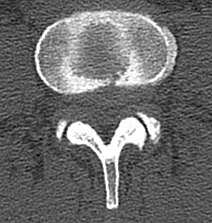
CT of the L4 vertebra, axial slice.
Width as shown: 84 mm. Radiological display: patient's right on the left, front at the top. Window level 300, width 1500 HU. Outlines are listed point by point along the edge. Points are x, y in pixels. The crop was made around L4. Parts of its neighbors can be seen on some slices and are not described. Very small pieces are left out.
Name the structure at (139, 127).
The left inferior articular process of L4.
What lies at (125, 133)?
The left lamina of L4.
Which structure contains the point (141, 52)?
The vertebral body of L4.
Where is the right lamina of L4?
Outline 76,122 89,124 97,131 105,143 108,144 109,160 101,161 86,146 71,145 69,143 68,134 71,125.